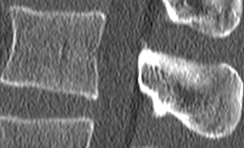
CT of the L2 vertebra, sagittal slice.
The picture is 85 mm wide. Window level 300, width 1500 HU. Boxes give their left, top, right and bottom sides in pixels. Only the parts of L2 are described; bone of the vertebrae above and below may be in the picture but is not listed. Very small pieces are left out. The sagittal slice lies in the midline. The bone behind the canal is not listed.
Of L2, the slice shows the vertebral body.
{"vertebral body of L2": "box left=0, top=4, right=108, bottom=101"}